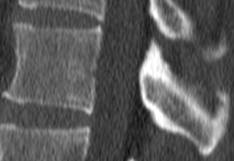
CT close-up of L1, sagittal slice.
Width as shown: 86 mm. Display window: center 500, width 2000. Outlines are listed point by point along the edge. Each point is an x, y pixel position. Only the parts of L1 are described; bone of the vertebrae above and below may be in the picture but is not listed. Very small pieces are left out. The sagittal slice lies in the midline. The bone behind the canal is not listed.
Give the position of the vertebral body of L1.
Outline 14,23 43,29 102,26 94,113 54,103 20,105 1,96 16,68.
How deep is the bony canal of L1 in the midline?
Midline anteroposterior diameter of the bony canal: about 16 mm.